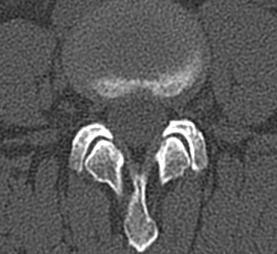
CT of the L3 vertebra, transverse slice.
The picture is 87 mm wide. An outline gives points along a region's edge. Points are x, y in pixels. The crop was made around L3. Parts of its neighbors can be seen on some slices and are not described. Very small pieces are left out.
Parts of L3 on this slice: both laminae, both inferior articular processes and the spinous process.
Position of the right lamina of L3: outline (112, 144) (116, 144) (125, 155) (125, 164) (122, 170) (124, 182) (122, 187) (110, 188) (106, 184) (96, 182) (91, 174) (105, 159).
Left lamina of L3, in 2 parts: outline (142, 174) (147, 178) (146, 187) (136, 187) (136, 175); outline (161, 144) (183, 174) (180, 178) (164, 184) (158, 179) (158, 166) (154, 162) (154, 154).
The right inferior articular process of L3 is at outline (108, 136) (112, 136) (113, 144) (105, 160) (90, 175) (84, 166) (86, 156) (97, 140).
Position of the left inferior articular process of L3: outline (167, 136) (177, 136) (183, 140) (197, 167) (195, 169) (189, 169) (184, 174) (180, 171) (162, 143).
Spinous process of L3: outline (134, 187) (146, 187) (148, 206) (159, 231) (156, 241) (142, 253) (128, 245) (123, 230) (127, 197).